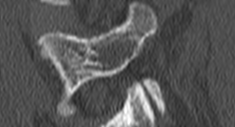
CT of the L5 vertebra, sagittal slice.
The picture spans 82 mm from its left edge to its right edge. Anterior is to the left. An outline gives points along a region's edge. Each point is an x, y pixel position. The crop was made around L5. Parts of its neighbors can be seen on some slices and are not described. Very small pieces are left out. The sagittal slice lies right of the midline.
Parts of L5 on this slice: the vertebral body, the right pedicle, the right superior articular process, the right lamina and pars region and the right inferior articular process.
{"vertebral body of L5": "outline 50,30 64,30 74,36 88,36 82,59 85,62 82,67 82,87 73,96 73,101 78,106 74,117 62,117 55,112 58,101 64,98 61,96 62,81 50,62 37,52 37,38", "right pedicle of L5": "outline 110,30 111,77 90,79 82,86 82,66 84,64 82,60 88,36 98,36", "right superior articular process of L5": "outline 129,2 148,5 158,16 157,34 146,40 143,49 131,44 123,31 112,30 127,17", "right lamina and pars region of L5": "outline 112,30 124,31 132,44 142,48 138,57 129,62 115,77 111,77", "right inferior articular process of L5": "outline 156,81 161,88 162,98 165,102 165,114 160,118 154,101 141,83"}